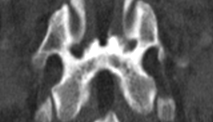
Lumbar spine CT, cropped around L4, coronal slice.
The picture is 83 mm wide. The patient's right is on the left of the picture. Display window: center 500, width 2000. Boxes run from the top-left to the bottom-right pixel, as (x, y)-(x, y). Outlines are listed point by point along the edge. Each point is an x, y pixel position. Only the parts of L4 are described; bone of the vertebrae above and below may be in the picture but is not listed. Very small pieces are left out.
The slice cuts L4 through the left transverse process, both superior articular processes, both laminae with the pars regions and both inferior articular processes.
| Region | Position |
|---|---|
| left transverse process of L4 | box (198, 33)-(211, 45) |
| right superior articular process of L4 | box (44, 3)-(76, 48) |
| left superior articular process of L4 | box (124, 0)-(159, 42) |
| right lamina and pars region of L4 | box (31, 37)-(107, 108) |
| left lamina and pars region of L4 | outline (109, 30) (128, 39) (131, 48) (134, 45) (133, 39) (150, 42) (156, 39) (158, 32) (167, 50) (188, 65) (180, 68) (171, 61) (160, 63) (155, 50) (149, 49) (143, 64) (156, 84) (150, 82) (141, 85) (127, 102) (118, 90) (115, 78) (106, 70) (106, 35) |
| right inferior articular process of L4 | box (50, 86)-(82, 121) |
| left inferior articular process of L4 | box (128, 82)-(158, 115) |